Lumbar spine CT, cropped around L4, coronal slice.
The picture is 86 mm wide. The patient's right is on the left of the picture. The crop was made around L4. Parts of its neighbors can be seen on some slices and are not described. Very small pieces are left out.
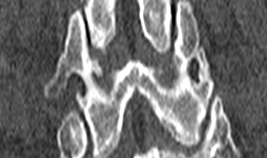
Findings: The slice cuts L4 through both superior articular processes, both laminae with the pars regions and both inferior articular processes.